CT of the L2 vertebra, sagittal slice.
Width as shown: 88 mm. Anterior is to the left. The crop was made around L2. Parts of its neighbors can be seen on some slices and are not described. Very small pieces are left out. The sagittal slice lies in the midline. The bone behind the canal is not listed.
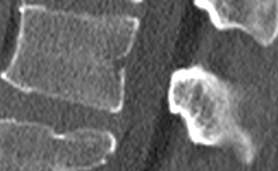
The slice cuts L2 through the vertebral body.